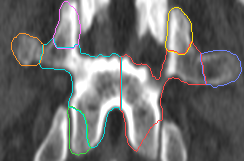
CT close-up of L1, coronal slice, with regions outlined in color.
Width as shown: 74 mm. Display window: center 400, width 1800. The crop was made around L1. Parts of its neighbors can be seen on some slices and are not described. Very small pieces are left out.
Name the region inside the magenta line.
The right superior articular process of L1.
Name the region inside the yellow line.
The left superior articular process of L1.
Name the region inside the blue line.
The left transverse process of L1.
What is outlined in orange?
The right transverse process of L1.
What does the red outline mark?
The left lamina and pars region of L1.
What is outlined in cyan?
The right lamina and pars region of L1.
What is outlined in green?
The right inferior articular process of L1.